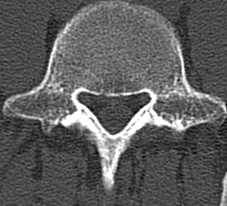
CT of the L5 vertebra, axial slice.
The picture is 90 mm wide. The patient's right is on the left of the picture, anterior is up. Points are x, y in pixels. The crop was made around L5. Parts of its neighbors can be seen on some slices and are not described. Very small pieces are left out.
Findings: The slice cuts L5 through the vertebral body, both pedicles, both transverse processes, both laminae with the pars regions and the spinous process.
Vertebral body of L5: (111, 49).
Right pedicle of L5: (52, 91).
Position of the left pedicle of L5: (177, 92).
Position of the right transverse process of L5: (31, 103).
Left transverse process of L5: (208, 109).
Position of the right lamina and pars region of L5: (74, 115).
The left lamina and pars region of L5 is at (174, 117).
Spinous process of L5: (109, 161).